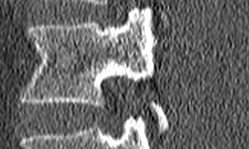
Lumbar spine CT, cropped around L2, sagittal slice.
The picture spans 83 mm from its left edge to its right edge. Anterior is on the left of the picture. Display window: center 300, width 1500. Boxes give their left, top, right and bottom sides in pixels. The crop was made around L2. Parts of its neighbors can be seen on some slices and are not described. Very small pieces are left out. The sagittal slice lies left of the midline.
The vertebral body of L2 is at box left=18, top=21, right=108, bottom=107.
The left pedicle of L2 is at box left=104, top=25, right=126, bottom=78.
The left superior articular process of L2 is at box left=121, top=6, right=161, bottom=47.
Position of the left lamina and pars region of L2: box left=124, top=33, right=155, bottom=82.
The left inferior articular process of L2 is at box left=150, top=105, right=169, bottom=137.
Of L2, the slice shows the vertebral body, the left pedicle, the left superior articular process, the left lamina and pars region and the left inferior articular process.